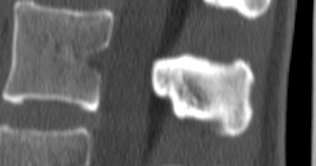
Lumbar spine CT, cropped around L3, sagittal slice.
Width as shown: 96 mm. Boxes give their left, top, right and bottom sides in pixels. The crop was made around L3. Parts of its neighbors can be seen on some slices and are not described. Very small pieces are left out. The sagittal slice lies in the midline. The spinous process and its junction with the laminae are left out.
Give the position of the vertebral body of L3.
Box left=1, top=0, right=118, bottom=113.
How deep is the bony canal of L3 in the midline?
Midline anteroposterior diameter of the bony canal: about 15 mm.